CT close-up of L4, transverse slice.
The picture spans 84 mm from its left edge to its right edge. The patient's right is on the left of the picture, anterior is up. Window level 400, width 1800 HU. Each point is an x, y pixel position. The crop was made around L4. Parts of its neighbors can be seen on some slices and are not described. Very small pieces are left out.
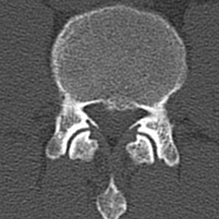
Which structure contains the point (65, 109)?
The right pedicle of L4.
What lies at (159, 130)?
The left superior articular process of L4.
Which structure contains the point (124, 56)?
The vertebral body of L4.
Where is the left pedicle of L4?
(161, 112).